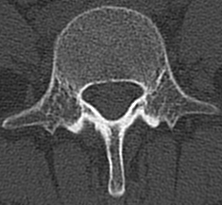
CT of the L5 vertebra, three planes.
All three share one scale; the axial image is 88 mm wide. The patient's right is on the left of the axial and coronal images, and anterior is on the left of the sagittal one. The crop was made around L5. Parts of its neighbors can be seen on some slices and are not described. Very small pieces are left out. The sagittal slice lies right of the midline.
Image 1, axial, parts of L5: the vertebral body, both pedicles, both transverse processes, both laminae with the pars regions and the spinous process.
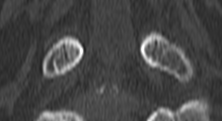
Image 2, coronal, parts of L5: both pedicles, the left transverse process and the left superior articular process.
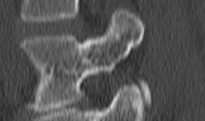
Image 3, sagittal, parts of L5: the vertebral body, the right pedicle, the right superior articular process, the right lamina and pars region and the right inferior articular process.
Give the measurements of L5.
Midline anteroposterior diameter of the bony canal: about 14 mm.